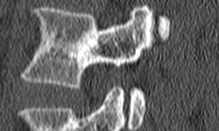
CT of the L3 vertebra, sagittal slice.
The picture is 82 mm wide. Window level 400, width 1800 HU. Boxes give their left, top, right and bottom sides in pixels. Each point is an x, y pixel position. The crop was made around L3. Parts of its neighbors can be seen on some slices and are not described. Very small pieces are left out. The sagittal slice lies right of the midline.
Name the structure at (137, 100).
The right inferior articular process of L3.
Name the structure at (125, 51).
The right lamina and pars region of L3.
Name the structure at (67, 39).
The vertebral body of L3.
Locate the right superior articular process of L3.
Box left=121, top=5, right=158, bottom=50.
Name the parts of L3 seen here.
The vertebral body, the right pedicle, the right superior articular process, the right lamina and pars region and the right inferior articular process.